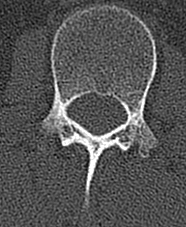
CT close-up of L2, transverse slice.
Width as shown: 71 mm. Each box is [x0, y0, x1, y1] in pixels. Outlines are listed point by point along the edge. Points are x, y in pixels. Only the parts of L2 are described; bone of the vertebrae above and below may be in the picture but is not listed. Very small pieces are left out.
- The slice cuts L2 through the vertebral body, both pedicles, both laminae with the pars regions and the spinous process.
- On this slice the right pedicle is about 6 mm wide.
Vertebral body of L2: box [50, 4, 157, 109].
The right pedicle of L2 is at box [44, 97, 72, 120].
Left pedicle of L2: box [122, 108, 148, 128].
Right lamina and pars region of L2: box [38, 119, 95, 153].
Left lamina and pars region of L2: box [92, 125, 155, 157].
Spinous process of L2: outline 88,153 101,156 89,190 89,205 84,210.